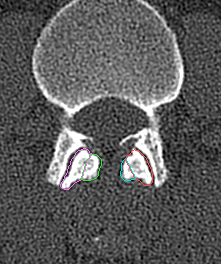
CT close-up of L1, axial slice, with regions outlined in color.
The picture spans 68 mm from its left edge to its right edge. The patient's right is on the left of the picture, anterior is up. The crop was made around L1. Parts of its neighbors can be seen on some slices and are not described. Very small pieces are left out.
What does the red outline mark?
The left inferior articular process of L1.
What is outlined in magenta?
The right inferior articular process of L1.
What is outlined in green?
The right lamina of L1.
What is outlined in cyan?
The left lamina of L1.